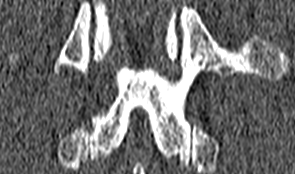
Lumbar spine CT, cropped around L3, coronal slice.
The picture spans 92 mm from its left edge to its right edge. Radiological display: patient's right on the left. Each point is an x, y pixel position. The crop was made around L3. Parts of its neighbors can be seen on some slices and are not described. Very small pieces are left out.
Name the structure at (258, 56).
The left transverse process of L3.
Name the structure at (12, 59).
The right transverse process of L3.
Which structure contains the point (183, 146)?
The left inferior articular process of L3.
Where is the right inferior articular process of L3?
(94, 143).
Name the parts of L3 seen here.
Both transverse processes, both superior articular processes, both laminae with the pars regions and both inferior articular processes.